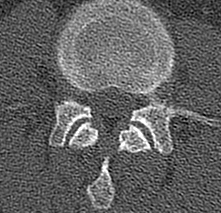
CT of the L2 vertebra, transverse slice.
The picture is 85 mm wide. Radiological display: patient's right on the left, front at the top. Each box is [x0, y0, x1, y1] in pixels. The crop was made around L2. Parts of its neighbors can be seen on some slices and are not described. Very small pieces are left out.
Of L2, the slice shows both laminae, both inferior articular processes and the spinous process.
Position of the right lamina of L2: box [76, 125, 99, 152].
Left lamina of L2: box [117, 128, 144, 154].
Right inferior articular process of L2: box [68, 121, 92, 148].
Position of the left inferior articular process of L2: box [129, 124, 151, 152].
Position of the spinous process of L2: box [86, 160, 116, 209].